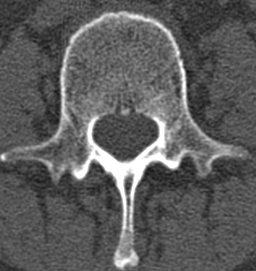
CT of the L4 vertebra, transverse slice.
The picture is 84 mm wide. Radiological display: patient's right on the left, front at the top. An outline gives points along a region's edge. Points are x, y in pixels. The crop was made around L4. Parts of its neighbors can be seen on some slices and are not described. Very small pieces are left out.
Position of the vertebral body of L4: outline (105, 10) (145, 14) (173, 32) (188, 75) (190, 111) (98, 122) (60, 111) (64, 47) (81, 24).
The right pedicle of L4 is at outline (61, 111) (97, 121) (95, 144) (55, 145) (50, 141) (60, 122).
The left pedicle of L4 is at outline (182, 111) (190, 111) (193, 119) (202, 129) (204, 135) (201, 141) (156, 141) (158, 130) (152, 120).
The right transverse process of L4 is at outline (48, 140) (55, 144) (55, 150) (52, 159) (45, 165) (39, 162) (0, 162) (0, 153) (3, 150) (18, 145) (39, 144).
The left transverse process of L4 is at outline (204, 134) (218, 142) (239, 145) (249, 157) (246, 159) (224, 157) (212, 160) (202, 150) (200, 143).
Position of the right lamina and pars region of L4: outline (95, 143) (117, 158) (126, 160) (128, 181) (116, 185) (113, 179) (96, 163) (83, 180) (75, 180) (68, 173) (58, 181) (53, 181) (48, 176) (45, 164) (52, 158) (55, 145) (93, 145).
The left lamina and pars region of L4 is at outline (154, 140) (200, 142) (202, 149) (214, 160) (212, 171) (205, 178) (199, 178) (192, 161) (187, 157) (176, 170) (169, 170) (160, 163) (152, 163) (140, 183) (128, 181) (126, 160) (134, 157).
Position of the spinous process of L4: outline (125, 181) (139, 183) (134, 210) (139, 264) (137, 267) (118, 270) (113, 265) (121, 225) (121, 202) (116, 185).
- Parts of L4 on this slice: the vertebral body, both pedicles, both transverse processes, both laminae with the pars regions and the spinous process.